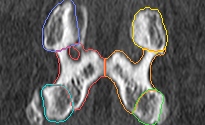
Lumbar spine CT, cropped around L4, coronal slice, with regions outlined in color.
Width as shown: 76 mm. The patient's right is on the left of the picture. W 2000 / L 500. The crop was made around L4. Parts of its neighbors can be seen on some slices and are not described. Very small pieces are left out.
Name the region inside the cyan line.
The right inferior articular process of L4.
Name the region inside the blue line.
The right superior articular process of L4.
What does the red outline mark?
The right lamina and pars region of L4.
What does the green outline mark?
The left inferior articular process of L4.
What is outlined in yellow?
The left superior articular process of L4.
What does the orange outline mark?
The left lamina and pars region of L4.